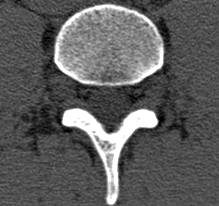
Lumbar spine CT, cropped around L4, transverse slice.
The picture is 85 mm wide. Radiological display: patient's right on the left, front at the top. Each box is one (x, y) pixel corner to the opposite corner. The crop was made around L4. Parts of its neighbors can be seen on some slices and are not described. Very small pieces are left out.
The slice cuts L4 through the vertebral body, both laminae and the spinous process.
Vertebral body of L4: box (54, 4) to (165, 87).
The right lamina of L4 is at box (61, 108) to (111, 152).
Left lamina of L4: box (111, 108) to (159, 151).
Position of the spinous process of L4: box (98, 149) to (121, 205).